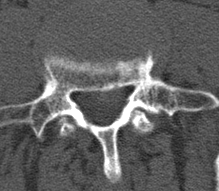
CT close-up of L4, 7 transverse slices.
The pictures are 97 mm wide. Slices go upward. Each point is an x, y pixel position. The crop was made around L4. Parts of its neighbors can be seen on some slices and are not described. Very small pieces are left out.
Image 1, axial, parts of L4: right inferior articular process of L4 at (67, 128); left inferior articular process of L4 at (141, 123).
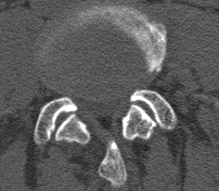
Image 2, axial, parts of L4: vertebral body of L4 at (152, 38); right lamina of L4 at (83, 138); left lamina of L4 at (127, 132); right inferior articular process of L4 at (69, 128); left inferior articular process of L4 at (142, 124); spinous process of L4 at (112, 169).
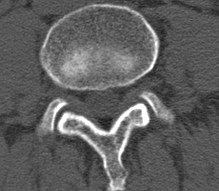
Image 3, axial, parts of L4: vertebral body of L4 at (98, 47); right lamina of L4 at (84, 128); left lamina of L4 at (122, 128); right inferior articular process of L4 at (64, 124); left inferior articular process of L4 at (142, 117); spinous process of L4 at (111, 156).
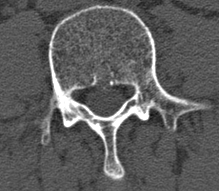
Image 4, axial, parts of L4: vertebral body of L4 at (101, 45); right pedicle of L4 at (61, 95); left pedicle of L4 at (151, 89); left transverse process of L4 at (181, 105); right lamina and pars region of L4 at (73, 113); left lamina and pars region of L4 at (141, 109); spinous process of L4 at (113, 169).
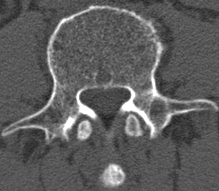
Image 5, axial, parts of L4: vertebral body of L4 at (105, 46); right pedicle of L4 at (61, 95); left pedicle of L4 at (146, 91); right transverse process of L4 at (36, 120); left transverse process of L4 at (173, 106); right superior articular process of L4 at (72, 113); left superior articular process of L4 at (155, 123); right lamina and pars region of L4 at (53, 113); left lamina and pars region of L4 at (158, 106).
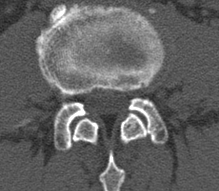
Image 6, axial, parts of L4: vertebral body of L4 at (106, 47); right pedicle of L4 at (63, 96); right superior articular process of L4 at (69, 111); left superior articular process of L4 at (157, 129).
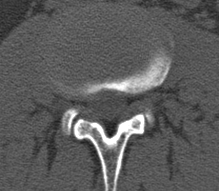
Image 7, axial, parts of L4: right superior articular process of L4 at (69, 114); left superior articular process of L4 at (150, 117).
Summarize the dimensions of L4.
Summary: Widths on image 5: right pedicle about 13 mm, left pedicle about 12 mm. On image 5 the pedicles lie about 22 mm apart. The vertebral body measures about 48 mm across at its waist and 36 mm from front to back.